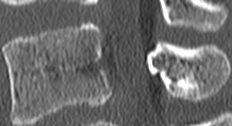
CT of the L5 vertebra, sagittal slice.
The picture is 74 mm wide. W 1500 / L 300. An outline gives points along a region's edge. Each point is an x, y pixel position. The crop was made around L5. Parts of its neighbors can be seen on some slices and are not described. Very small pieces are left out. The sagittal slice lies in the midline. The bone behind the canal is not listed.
Parts of L5 on this slice: the vertebral body. Body height: about 29 mm anterior, 25 mm central, 27 mm posterior.
The vertebral body of L5 is at outline 80,22 93,22 104,32 101,64 113,93 108,102 72,105 37,125 12,125 9,79 0,47 14,34 74,29.